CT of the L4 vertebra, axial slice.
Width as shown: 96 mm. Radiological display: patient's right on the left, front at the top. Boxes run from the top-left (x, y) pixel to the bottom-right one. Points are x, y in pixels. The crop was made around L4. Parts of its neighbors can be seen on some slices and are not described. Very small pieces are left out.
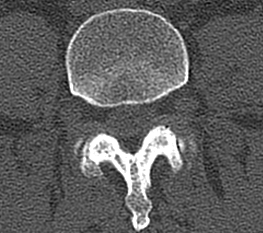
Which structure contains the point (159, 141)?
The left lamina of L4.
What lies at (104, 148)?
The right lamina of L4.
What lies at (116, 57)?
The vertebral body of L4.
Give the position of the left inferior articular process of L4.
Box (174, 142) to (182, 168).
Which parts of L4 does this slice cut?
The vertebral body, both laminae, the left inferior articular process and the spinous process.